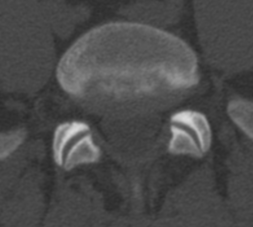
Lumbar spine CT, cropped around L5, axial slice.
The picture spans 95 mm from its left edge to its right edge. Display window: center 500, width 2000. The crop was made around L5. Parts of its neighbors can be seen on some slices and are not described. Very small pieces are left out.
Of L5, the slice shows the vertebral body, both laminae and both inferior articular processes.